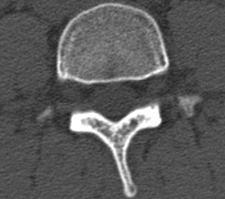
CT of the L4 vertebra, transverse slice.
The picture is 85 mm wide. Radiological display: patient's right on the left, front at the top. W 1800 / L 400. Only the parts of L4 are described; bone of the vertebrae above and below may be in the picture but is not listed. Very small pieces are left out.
Of L4, the slice shows the vertebral body, both laminae and the spinous process.